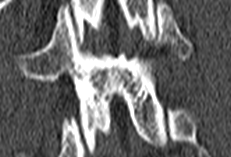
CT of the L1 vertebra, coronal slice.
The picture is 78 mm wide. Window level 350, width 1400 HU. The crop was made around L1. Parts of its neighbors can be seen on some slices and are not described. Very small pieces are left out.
Findings: Parts of L1 on this slice: the right transverse process, both superior articular processes, both laminae with the pars regions and both inferior articular processes.